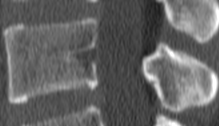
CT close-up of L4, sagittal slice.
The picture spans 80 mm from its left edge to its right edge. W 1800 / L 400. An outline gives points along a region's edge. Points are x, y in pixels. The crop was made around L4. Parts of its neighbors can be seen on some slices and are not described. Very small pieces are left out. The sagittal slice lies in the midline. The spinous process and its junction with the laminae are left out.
The slice cuts L4 through the vertebral body. The body is about 30 mm high at the front, 26 mm centrally and 29 mm at the back. Midline anteroposterior diameter of the bony canal: about 15 mm.
Position of the vertebral body of L4: outline 82,18 104,24 95,46 104,77 100,95 35,95 22,106 4,103 8,79 1,30.